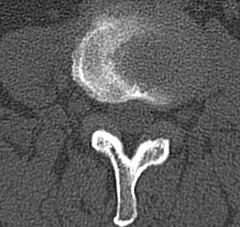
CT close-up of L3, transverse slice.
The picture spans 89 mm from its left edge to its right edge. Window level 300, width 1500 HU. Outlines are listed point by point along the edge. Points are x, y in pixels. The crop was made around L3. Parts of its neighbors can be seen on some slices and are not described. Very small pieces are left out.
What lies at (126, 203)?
The spinous process of L3.
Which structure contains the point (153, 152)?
The left lamina of L3.
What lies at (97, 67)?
The vertebral body of L3.
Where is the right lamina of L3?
Outline (99, 128) (115, 134) (122, 141) (126, 153) (125, 173) (115, 174) (109, 159) (91, 147) (91, 134).